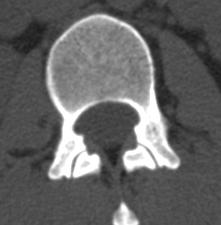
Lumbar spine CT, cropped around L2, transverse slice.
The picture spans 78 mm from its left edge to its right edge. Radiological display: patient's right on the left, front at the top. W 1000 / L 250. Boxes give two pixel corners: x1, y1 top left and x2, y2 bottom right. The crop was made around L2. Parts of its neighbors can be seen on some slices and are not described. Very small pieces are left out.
Position of the vertebral body of L2: box x1=45 y1=14 x2=158 y2=116.
Position of the right pedicle of L2: box x1=60 y1=114 x2=79 y2=131.
Left pedicle of L2: box x1=134 y1=101 x2=161 y2=118.
Position of the right superior articular process of L2: box x1=47 y1=134 x2=87 y2=181.
The left superior articular process of L2 is at box x1=134 y1=123 x2=181 y2=170.
The left lamina and pars region of L2 is at box x1=139 y1=116 x2=166 y2=136.
Findings: The slice cuts L2 through the vertebral body, both pedicles, both superior articular processes and the left lamina and pars region. Width of the left pedicle on this slice: about 8 mm.